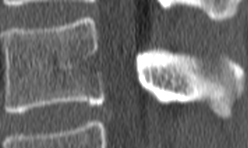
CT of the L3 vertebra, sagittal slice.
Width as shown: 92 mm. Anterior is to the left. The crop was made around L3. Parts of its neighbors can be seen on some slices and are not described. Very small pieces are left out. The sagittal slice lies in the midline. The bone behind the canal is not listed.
Findings: Parts of L3 on this slice: the vertebral body. Body height: about 33 mm anterior, 28 mm central, 33 mm posterior. Midline anteroposterior diameter of the bony canal: about 13 mm.